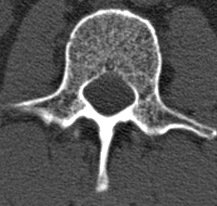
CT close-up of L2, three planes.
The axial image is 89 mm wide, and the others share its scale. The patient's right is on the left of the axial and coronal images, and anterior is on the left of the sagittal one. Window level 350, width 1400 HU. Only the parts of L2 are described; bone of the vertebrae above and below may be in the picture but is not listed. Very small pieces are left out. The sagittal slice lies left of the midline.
Image 1, axial, parts of L2: the vertebral body, both pedicles, both transverse processes, the left superior articular process, both laminae with the pars regions and the spinous process.
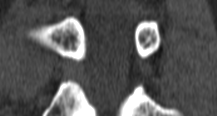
Image 2, coronal, parts of L2: both pedicles, the right transverse process and the right lamina and pars region.
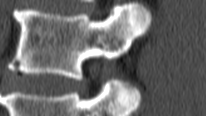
Image 3, sagittal, parts of L2: the vertebral body, the left pedicle, the left superior articular process and the left lamina and pars region.
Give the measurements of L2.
Summary: On image 1 the right pedicle is about 10 mm wide and the left pedicle about 10 mm. On image 1 the pedicles lie about 20 mm apart. Midline anteroposterior diameter of the bony canal: about 14 mm.